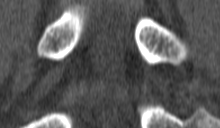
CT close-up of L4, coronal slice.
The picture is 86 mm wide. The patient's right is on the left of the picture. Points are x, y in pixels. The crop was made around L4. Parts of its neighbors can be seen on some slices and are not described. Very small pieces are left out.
Position of the vertebral body of L4: (79, 13).
Position of the right pedicle of L4: (59, 39).
Position of the left pedicle of L4: (156, 44).
Position of the left transverse process of L4: (182, 49).
- The slice cuts L4 through the vertebral body, both pedicles and the left transverse process.
- The interpedicular distance on this slice is about 23 mm.